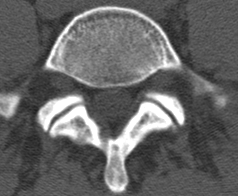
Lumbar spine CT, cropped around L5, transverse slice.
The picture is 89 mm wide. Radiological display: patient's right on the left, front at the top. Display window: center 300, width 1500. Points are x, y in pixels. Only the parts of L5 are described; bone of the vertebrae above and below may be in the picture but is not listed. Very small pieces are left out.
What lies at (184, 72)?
The left pedicle of L5.
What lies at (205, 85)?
The left transverse process of L5.
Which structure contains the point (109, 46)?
The vertebral body of L5.
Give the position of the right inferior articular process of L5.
(68, 122).